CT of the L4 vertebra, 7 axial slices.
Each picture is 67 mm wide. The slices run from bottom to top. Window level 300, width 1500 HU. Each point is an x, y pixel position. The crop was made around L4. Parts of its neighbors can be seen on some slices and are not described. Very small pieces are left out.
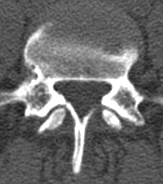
Image 1, axial, parts of L4: right inferior articular process of L4 at (57, 116); left inferior articular process of L4 at (108, 116).
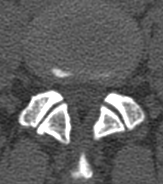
Image 2, axial, parts of L4: right lamina of L4 at (62, 135); left lamina of L4 at (100, 129); right inferior articular process of L4 at (60, 114); left inferior articular process of L4 at (112, 121); spinous process of L4 at (84, 172).
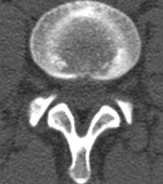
Image 3, axial, parts of L4: vertebral body of L4 at (81, 39); right lamina of L4 at (66, 126); left lamina of L4 at (100, 122); right inferior articular process of L4 at (56, 113); left inferior articular process of L4 at (112, 115); spinous process of L4 at (80, 169).
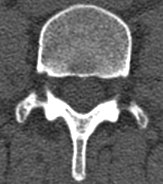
Image 4, axial, parts of L4: vertebral body of L4 at (83, 40); right pedicle of L4 at (32, 95); right transverse process of L4 at (23, 102); left transverse process of L4 at (137, 108); right lamina and pars region of L4 at (52, 109); left lamina and pars region of L4 at (107, 110); spinous process of L4 at (80, 139).
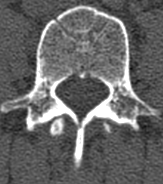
Image 5, axial, parts of L4: vertebral body of L4 at (84, 42); right pedicle of L4 at (44, 88); left pedicle of L4 at (118, 87); right transverse process of L4 at (25, 101); left transverse process of L4 at (139, 107); right superior articular process of L4 at (32, 123); right lamina and pars region of L4 at (39, 106); left lamina and pars region of L4 at (121, 110); spinous process of L4 at (79, 140).
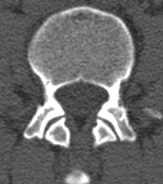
Image 6, axial, parts of L4: vertebral body of L4 at (82, 44); right pedicle of L4 at (49, 91); left pedicle of L4 at (114, 94); left transverse process of L4 at (155, 113); right superior articular process of L4 at (51, 109); left superior articular process of L4 at (114, 112).
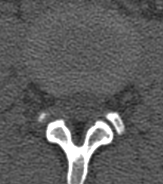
Image 7, axial, parts of L4: right superior articular process of L4 at (42, 117); left superior articular process of L4 at (113, 117).
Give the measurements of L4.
On image 5 the right pedicle is about 9 mm wide and the left pedicle about 10 mm. On image 5 the pedicles lie about 20 mm apart. Midline anteroposterior diameter of the bony canal: about 14 mm. The body is about 39 mm wide and 29 mm deep at mid-height.